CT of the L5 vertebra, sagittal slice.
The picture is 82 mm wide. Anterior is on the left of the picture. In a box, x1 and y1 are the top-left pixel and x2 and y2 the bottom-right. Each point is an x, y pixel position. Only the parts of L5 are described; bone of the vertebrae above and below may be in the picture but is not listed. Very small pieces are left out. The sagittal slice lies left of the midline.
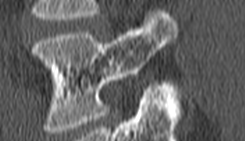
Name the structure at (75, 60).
The vertebral body of L5.
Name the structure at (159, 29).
The left superior articular process of L5.
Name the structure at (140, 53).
The left lamina and pars region of L5.
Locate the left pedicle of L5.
Box x1=100 y1=35 x2=129 y2=80.
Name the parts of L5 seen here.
The vertebral body, the left pedicle, the left superior articular process and the left lamina and pars region.